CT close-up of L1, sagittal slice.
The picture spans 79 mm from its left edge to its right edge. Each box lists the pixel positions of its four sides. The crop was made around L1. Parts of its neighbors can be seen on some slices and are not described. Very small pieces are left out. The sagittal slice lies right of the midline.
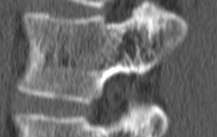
The slice cuts L1 through the vertebral body, the right pedicle, the right superior articular process and the right lamina and pars region.
Vertebral body of L1: box left=16, top=13, right=111, bottom=103.
Right pedicle of L1: box left=103, top=24, right=124, bottom=79.
Right superior articular process of L1: box left=128, top=0, right=188, bottom=59.
Position of the right lamina and pars region of L1: box left=121, top=20, right=162, bottom=75.